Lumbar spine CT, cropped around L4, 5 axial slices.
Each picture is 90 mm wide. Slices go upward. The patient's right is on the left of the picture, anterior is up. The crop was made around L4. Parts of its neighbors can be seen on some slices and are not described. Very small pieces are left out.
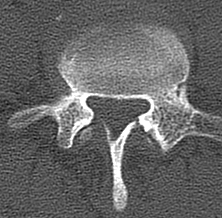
Image 1, axial, parts of L4: the right inferior articular process.
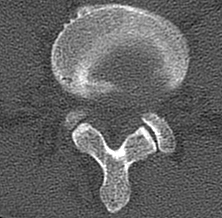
Image 2, axial, parts of L4: the vertebral body, both laminae, both inferior articular processes and the spinous process.
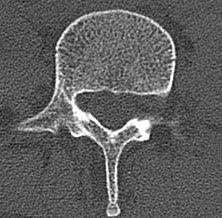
Image 3, axial, parts of L4: the vertebral body, both pedicles, the right transverse process, both laminae with the pars regions and the spinous process.
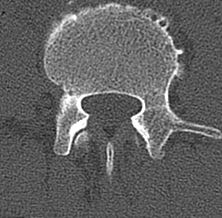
Image 4, axial, parts of L4: the vertebral body, both pedicles, the left transverse process, both superior articular processes, both laminae with the pars regions and the spinous process.
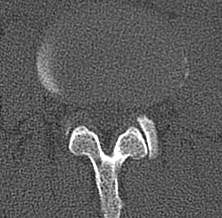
Image 5, axial, parts of L4: the left superior articular process.
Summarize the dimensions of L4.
Summary: On image 4 the right pedicle is about 9 mm wide and the left pedicle about 12 mm. The interpedicular distance on image 4 is about 24 mm. The body is about 50 mm wide and 35 mm deep at mid-height.